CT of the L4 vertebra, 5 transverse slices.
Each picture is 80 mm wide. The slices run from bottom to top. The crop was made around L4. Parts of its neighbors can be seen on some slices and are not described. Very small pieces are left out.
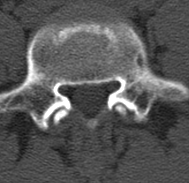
Image 1, axial, parts of L4: both inferior articular processes.
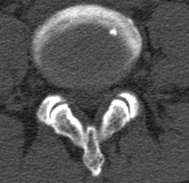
Image 2, axial, parts of L4: the vertebral body, both laminae, both inferior articular processes and the spinous process.
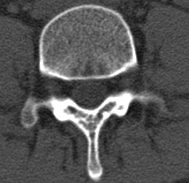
Image 3, axial, parts of L4: the vertebral body, the left pedicle, the left transverse process, the right lamina, the left lamina and pars region and the spinous process.
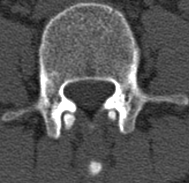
Image 4, axial, parts of L4: the vertebral body, both pedicles, both transverse processes, both superior articular processes and both laminae with the pars regions.
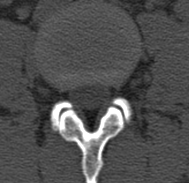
Image 5, axial, parts of L4: both superior articular processes.
Summary: Widths on image 4: right pedicle about 10 mm, left pedicle about 10 mm. The interpedicular distance on image 4 is about 21 mm. The bony canal measures about 12 mm from front to back in the midline. The body is about 42 mm wide and 32 mm deep at mid-height.